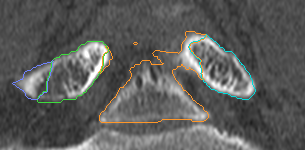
Lumbar spine CT, cropped around L5, coronal slice, with colored outlines.
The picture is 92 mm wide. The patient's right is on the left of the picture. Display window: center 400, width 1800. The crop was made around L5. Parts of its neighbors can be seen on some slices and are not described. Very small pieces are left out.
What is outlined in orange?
The vertebral body of L5.
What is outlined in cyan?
The left pedicle of L5.
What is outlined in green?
The right pedicle of L5.
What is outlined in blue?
The right transverse process of L5.